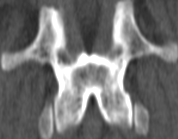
Lumbar spine CT, cropped around L1, coronal slice.
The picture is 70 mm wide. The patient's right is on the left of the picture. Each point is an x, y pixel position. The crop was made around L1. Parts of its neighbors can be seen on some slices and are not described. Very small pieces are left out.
Parts of L1 on this slice: both transverse processes, both superior articular processes, both laminae with the pars regions and both inferior articular processes.
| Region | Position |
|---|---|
| right transverse process of L1 | (8, 60) |
| left transverse process of L1 | (168, 52) |
| right superior articular process of L1 | (51, 35) |
| left superior articular process of L1 | (126, 33) |
| right lamina and pars region of L1 | (72, 77) |
| left lamina and pars region of L1 | (107, 72) |
| right inferior articular process of L1 | (62, 121) |
| left inferior articular process of L1 | (124, 112) |